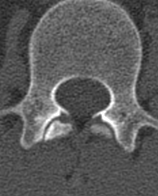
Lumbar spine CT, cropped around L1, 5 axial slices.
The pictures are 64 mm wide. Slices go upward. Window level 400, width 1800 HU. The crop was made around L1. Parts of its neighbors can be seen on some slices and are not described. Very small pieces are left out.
Image 1, axial, parts of L1: both inferior articular processes.
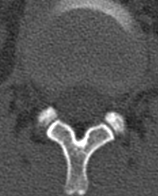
Image 2, axial, parts of L1: both laminae and the spinous process.
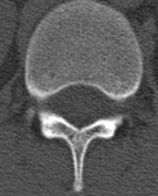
Image 3, axial, parts of L1: the vertebral body, the right pedicle, the right lamina and pars region, the left lamina and the spinous process.
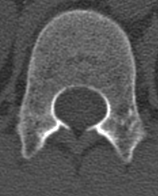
Image 4, axial, parts of L1: the vertebral body, both pedicles, the left transverse process, both superior articular processes and both laminae with the pars regions.
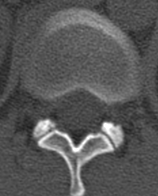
Image 5, axial, parts of L1: the vertebral body and both superior articular processes.
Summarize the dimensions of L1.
Summary: Widths on image 4: right pedicle about 13 mm, left pedicle about 12 mm. On image 4 the pedicles lie about 20 mm apart. The body is about 44 mm wide and 31 mm deep at mid-height.